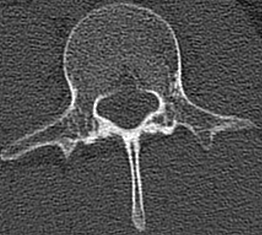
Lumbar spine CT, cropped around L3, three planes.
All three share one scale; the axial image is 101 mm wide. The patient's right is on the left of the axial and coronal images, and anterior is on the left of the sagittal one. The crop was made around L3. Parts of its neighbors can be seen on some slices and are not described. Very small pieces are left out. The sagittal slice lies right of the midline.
Image 1, axial, parts of L3: the vertebral body, both pedicles, both transverse processes, both laminae with the pars regions and the spinous process.
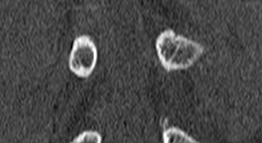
Image 2, coronal, parts of L3: both pedicles and the left transverse process.
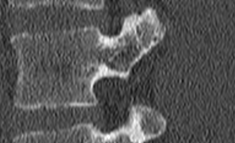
Image 3, sagittal, parts of L3: the vertebral body, the right pedicle, the right superior articular process and the right lamina and pars region.
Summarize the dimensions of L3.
- Widths on image 1: right pedicle about 11 mm, left pedicle about 12 mm.
- The interpedicular distance on image 1 is about 23 mm.
- The bony canal measures about 14 mm from front to back in the midline.